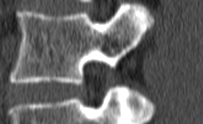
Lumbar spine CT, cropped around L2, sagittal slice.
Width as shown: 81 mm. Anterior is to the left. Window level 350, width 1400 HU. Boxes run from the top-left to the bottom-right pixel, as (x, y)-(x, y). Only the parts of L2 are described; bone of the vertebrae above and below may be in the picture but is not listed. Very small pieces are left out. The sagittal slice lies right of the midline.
- The slice cuts L2 through the vertebral body, the right pedicle, the right superior articular process and the right lamina and pars region.
The vertebral body of L2 is at box (9, 12)-(92, 85).
Position of the right pedicle of L2: box (85, 21)-(109, 65).
The right superior articular process of L2 is at box (108, 2)-(154, 42).
The right lamina and pars region of L2 is at box (108, 24)-(139, 69).